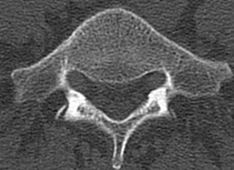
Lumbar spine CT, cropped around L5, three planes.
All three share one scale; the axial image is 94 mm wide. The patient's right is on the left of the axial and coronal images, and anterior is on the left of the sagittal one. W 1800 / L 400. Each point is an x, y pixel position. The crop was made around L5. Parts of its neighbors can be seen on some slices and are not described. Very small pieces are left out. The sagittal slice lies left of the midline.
Image 1, axial, parts of L5: vertebral body of L5 at (115, 46); right pedicle of L5 at (51, 68); left pedicle of L5 at (185, 66); right transverse process of L5 at (25, 78); left transverse process of L5 at (218, 71); right lamina and pars region of L5 at (79, 109); left lamina and pars region of L5 at (156, 106); spinous process of L5 at (120, 140).
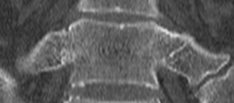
Image 2, coronal, parts of L5: vertebral body of L5 at (103, 52); right pedicle of L5 at (53, 52); left pedicle of L5 at (181, 54); right transverse process of L5 at (25, 64); left transverse process of L5 at (216, 61).
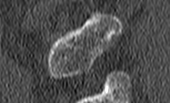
Image 3, sagittal, parts of L5: left pedicle of L5 at (63, 62); left superior articular process of L5 at (103, 24); left lamina and pars region of L5 at (93, 45).